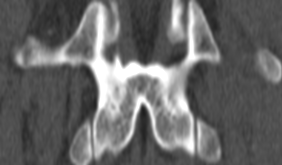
CT of the L2 vertebra, coronal slice.
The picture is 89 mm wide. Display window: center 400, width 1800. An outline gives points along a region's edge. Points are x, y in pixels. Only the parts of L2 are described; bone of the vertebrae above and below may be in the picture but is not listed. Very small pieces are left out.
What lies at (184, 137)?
The left inferior articular process of L2.
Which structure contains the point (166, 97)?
The left lamina and pars region of L2.
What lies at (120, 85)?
The right lamina and pars region of L2.
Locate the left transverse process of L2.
Outline (260, 48) (268, 49) (281, 60) (280, 84) (269, 84) (257, 72) (254, 55).
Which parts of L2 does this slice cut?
Both transverse processes, both superior articular processes, both laminae with the pars regions and both inferior articular processes.